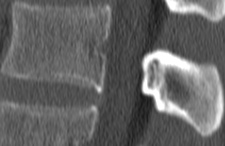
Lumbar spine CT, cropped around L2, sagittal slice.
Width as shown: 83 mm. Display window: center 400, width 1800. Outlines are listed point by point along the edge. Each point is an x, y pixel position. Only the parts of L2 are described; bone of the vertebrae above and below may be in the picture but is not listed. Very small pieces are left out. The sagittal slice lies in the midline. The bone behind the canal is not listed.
The vertebral body of L2 is at outline (14, 1) (112, 6) (112, 26) (103, 46) (102, 94) (79, 81) (15, 79) (0, 73) (12, 36).
Findings: Of L2, the slice shows the vertebral body. Body height: about 29 mm anterior, 28 mm central, 32 mm posterior. The bony canal measures about 14 mm from front to back in the midline.